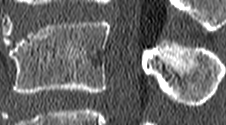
Lumbar spine CT, cropped around L4, sagittal slice.
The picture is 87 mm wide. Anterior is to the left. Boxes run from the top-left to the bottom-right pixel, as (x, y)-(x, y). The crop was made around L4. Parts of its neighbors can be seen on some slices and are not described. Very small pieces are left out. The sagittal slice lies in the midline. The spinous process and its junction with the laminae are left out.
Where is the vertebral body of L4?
Box (4, 20)-(112, 98).
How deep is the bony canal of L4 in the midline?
Midline anteroposterior diameter of the bony canal: about 14 mm.